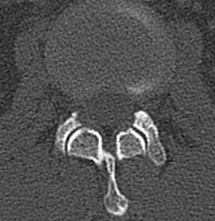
CT close-up of L1, axial slice.
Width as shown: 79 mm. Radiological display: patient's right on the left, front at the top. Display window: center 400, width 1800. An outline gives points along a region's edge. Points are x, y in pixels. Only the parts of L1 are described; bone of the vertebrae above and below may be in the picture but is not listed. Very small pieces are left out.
Of L1, the slice shows both laminae, both inferior articular processes and the spinous process.
Right lamina of L1: outline (88, 128) (95, 129) (102, 135) (103, 147) (110, 153) (110, 161) (94, 162) (76, 157) (81, 149).
Position of the left lamina of L1: outline (120, 131) (125, 131) (136, 156) (115, 162) (110, 161) (110, 153) (115, 153) (115, 136).
Right inferior articular process of L1: outline (81, 127) (88, 128) (88, 132) (80, 152) (70, 157) (65, 151) (67, 140) (71, 133).
The left inferior articular process of L1 is at outline (131, 127) (145, 138) (150, 156) (135, 154) (125, 134) (125, 130).
The spinous process of L1 is at outline (96, 161) (103, 162) (103, 167) (107, 161) (114, 161) (116, 164) (116, 178) (119, 187) (129, 200) (127, 212) (122, 217) (109, 214) (103, 204) (103, 196) (107, 191) (107, 175) (103, 168) (97, 166).